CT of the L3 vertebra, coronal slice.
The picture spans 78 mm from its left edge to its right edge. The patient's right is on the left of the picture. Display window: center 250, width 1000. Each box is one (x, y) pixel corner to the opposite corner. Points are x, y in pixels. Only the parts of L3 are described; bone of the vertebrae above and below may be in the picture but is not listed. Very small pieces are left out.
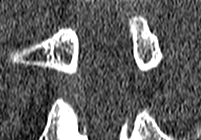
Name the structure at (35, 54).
The right transverse process of L3.
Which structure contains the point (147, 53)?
The left pedicle of L3.
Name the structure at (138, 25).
The vertebral body of L3.
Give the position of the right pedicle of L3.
Box (45, 28) to (79, 74).
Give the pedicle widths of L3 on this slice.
On this slice the right pedicle is about 13 mm wide and the left pedicle about 11 mm.